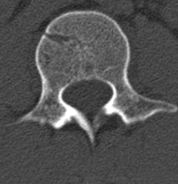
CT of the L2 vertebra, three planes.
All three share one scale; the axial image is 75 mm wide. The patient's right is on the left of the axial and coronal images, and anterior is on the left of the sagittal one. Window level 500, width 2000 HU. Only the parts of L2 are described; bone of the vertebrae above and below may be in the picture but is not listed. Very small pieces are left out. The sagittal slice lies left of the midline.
Image 1, axial, parts of L2: the vertebral body, both pedicles, both transverse processes and both laminae with the pars regions.
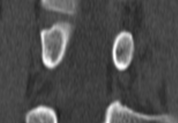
Image 2, coronal, parts of L2: the vertebral body and both pedicles.
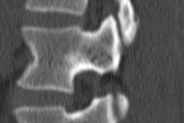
Image 3, sagittal, parts of L2: the vertebral body, the left pedicle, the left superior articular process, the left lamina and pars region and the left inferior articular process.
Width of the left pedicle on image 1: about 9 mm.